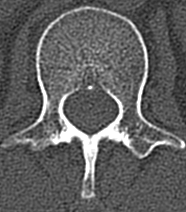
Lumbar spine CT, cropped around L1, axial slice.
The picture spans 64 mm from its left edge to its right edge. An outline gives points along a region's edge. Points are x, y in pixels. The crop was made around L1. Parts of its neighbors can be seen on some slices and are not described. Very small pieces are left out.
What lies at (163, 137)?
The left transverse process of L1.
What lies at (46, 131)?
The right lamina and pars region of L1.
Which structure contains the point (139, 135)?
The left lamina and pars region of L1.
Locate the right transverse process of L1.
Outline 26,128 26,144 2,147 8,136.